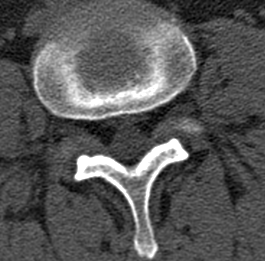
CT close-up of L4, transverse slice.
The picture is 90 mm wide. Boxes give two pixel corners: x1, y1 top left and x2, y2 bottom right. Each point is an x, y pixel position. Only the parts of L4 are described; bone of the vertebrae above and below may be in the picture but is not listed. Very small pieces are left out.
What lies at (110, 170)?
The right lamina of L4.
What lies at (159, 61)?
The vertebral body of L4.
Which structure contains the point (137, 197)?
The spinous process of L4.
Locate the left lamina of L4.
Box x1=133 y1=138 x2=189 y2=185.
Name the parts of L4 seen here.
The vertebral body, both laminae and the spinous process.